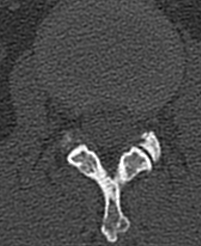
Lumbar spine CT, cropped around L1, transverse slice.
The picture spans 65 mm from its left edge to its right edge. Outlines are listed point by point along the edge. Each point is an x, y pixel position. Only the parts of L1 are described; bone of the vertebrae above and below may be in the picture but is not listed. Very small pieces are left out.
The right lamina of L1 is at outline 84,145 97,152 102,159 111,184 96,183 72,166 84,149.
Left lamina of L1: outline 130,147 134,147 140,174 127,184 111,184 110,177 116,174 119,157.
The right inferior articular process of L1 is at outline 83,143 85,146 84,150 72,165 68,164 67,163 68,152 72,148 78,146.
The left inferior articular process of L1 is at outline 136,145 151,157 153,163 151,172 140,171 134,155.
Spinous process of L1: outline 98,183 122,185 122,207 131,227 115,245 100,232 104,201.
Findings: The slice cuts L1 through both laminae, both inferior articular processes and the spinous process.